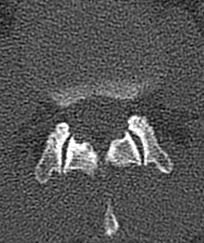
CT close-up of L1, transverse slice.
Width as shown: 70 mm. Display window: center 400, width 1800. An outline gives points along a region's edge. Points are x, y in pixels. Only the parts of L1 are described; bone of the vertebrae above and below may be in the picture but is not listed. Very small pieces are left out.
Parts of L1 on this slice: both laminae, both inferior articular processes and the spinous process.
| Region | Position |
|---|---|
| right lamina of L1 | outline (85, 141) (90, 142) (96, 151) (101, 169) (89, 176) (82, 171) (73, 170) (79, 143) |
| left lamina of L1 | outline (114, 139) (122, 140) (131, 165) (117, 167) (106, 164) (106, 152) |
| right inferior articular process of L1 | outline (74, 136) (79, 142) (75, 166) (73, 170) (64, 173) (65, 150) (68, 141) |
| left inferior articular process of L1 | outline (125, 132) (133, 137) (140, 150) (142, 159) (140, 166) (131, 164) (125, 152) (121, 139) |
| spinous process of L1 | outline (107, 201) (120, 226) (118, 233) (111, 237) (105, 235) (103, 227) |